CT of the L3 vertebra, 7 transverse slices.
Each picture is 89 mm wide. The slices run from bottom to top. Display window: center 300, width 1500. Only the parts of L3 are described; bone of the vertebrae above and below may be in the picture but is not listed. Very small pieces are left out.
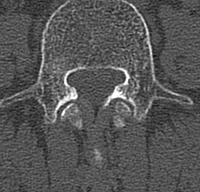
Image 1, axial, parts of L3: both inferior articular processes and the spinous process.
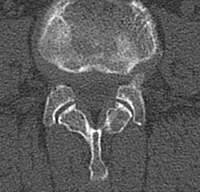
Image 2, axial, parts of L3: both laminae, both inferior articular processes and the spinous process.
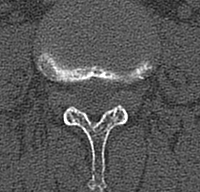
Image 3, axial, parts of L3: the vertebral body, both laminae and the spinous process.
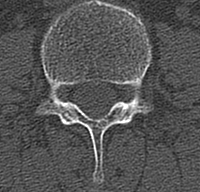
Image 4, axial, parts of L3: the vertebral body, both pedicles, both laminae with the pars regions and the spinous process.
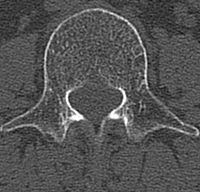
Image 5, axial, parts of L3: the vertebral body, both pedicles, both transverse processes, both superior articular processes, both laminae with the pars regions and the spinous process.
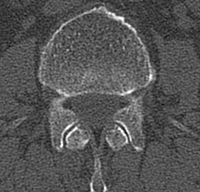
Image 6, axial, parts of L3: the vertebral body, both pedicles, both transverse processes, both superior articular processes and both laminae with the pars regions.
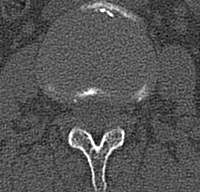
Image 7, axial, parts of L3: the vertebral body.
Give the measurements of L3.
On image 5 the right pedicle is about 12 mm wide. The body is about 48 mm wide and 35 mm deep at mid-height.